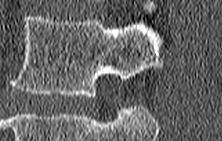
CT close-up of L3, sagittal slice.
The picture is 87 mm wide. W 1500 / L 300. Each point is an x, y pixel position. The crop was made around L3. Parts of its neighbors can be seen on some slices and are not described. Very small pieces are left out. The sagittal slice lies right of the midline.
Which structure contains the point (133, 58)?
The right lamina and pars region of L3.
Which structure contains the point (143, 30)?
The right superior articular process of L3.
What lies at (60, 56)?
The vertebral body of L3.
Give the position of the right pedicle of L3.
(108, 61).
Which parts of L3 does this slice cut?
The vertebral body, the right pedicle, the right superior articular process and the right lamina and pars region.